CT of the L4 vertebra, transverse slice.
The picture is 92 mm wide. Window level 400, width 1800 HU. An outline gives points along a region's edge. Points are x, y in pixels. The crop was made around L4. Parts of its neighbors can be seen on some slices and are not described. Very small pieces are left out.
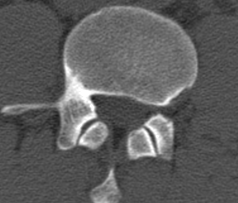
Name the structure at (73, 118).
The right superior articular process of L4.
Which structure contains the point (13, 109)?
The right transverse process of L4.
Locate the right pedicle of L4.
Outline 65,80 77,82 95,94 87,101 62,100.
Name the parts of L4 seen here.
The vertebral body, the right pedicle, the right transverse process, both superior articular processes and the right lamina and pars region.